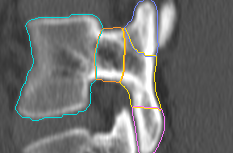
CT of the L4 vertebra, sagittal slice, with outlines drawn in.
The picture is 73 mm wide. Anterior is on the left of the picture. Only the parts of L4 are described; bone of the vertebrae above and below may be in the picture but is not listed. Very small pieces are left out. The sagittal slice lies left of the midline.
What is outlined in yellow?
The left lamina and pars region of L4.
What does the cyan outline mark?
The vertebral body of L4.
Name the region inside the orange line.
The left pedicle of L4.
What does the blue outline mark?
The left superior articular process of L4.
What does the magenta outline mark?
The left inferior articular process of L4.